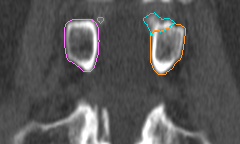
CT close-up of L2, coronal slice, with regions outlined in color.
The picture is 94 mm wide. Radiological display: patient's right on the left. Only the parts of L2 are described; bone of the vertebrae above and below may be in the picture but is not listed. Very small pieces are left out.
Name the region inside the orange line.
The left pedicle of L2.
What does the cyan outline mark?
The vertebral body of L2.
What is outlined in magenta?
The right pedicle of L2.